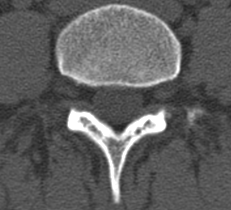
Lumbar spine CT, cropped around L4, transverse slice.
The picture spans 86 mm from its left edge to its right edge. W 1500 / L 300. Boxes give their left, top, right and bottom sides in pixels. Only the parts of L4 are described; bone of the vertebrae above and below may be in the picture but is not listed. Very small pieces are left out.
The slice cuts L4 through the vertebral body, both laminae and the spinous process.
The vertebral body of L4 is at box left=54, top=4, right=182, bottom=89.
Right lamina of L4: box left=66, top=108, right=118, bottom=154.
Position of the left lamina of L4: box left=116, top=109, right=169, bottom=155.
Spinous process of L4: box left=105, top=154, right=126, bottom=203.